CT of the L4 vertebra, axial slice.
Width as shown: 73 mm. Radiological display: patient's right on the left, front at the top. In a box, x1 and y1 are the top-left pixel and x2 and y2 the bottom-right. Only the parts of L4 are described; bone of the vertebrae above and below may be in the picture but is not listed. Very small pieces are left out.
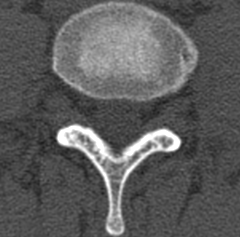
Vertebral body of L4: box x1=51 y1=0 x2=199 y2=103.
Right lamina of L4: box x1=55 y1=123 x2=116 y2=178.
Left lamina of L4: box x1=116 y1=127 x2=182 y2=177.
The spinous process of L4 is at box x1=103 y1=177 x2=128 y2=236.
Findings: The slice cuts L4 through the vertebral body, both laminae and the spinous process.